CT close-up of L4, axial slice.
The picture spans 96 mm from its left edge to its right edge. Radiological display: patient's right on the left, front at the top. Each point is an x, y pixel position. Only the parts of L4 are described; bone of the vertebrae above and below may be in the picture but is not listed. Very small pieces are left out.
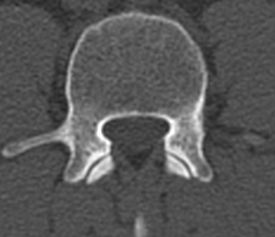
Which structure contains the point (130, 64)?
The vertebral body of L4.
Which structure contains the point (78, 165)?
The right superior articular process of L4.
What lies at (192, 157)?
The left superior articular process of L4.
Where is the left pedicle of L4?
(197, 122).
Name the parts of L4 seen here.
The vertebral body, both pedicles, the right transverse process, both superior articular processes and both laminae with the pars regions.
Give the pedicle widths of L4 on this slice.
Widths on this slice: right pedicle about 14 mm, left pedicle about 14 mm.